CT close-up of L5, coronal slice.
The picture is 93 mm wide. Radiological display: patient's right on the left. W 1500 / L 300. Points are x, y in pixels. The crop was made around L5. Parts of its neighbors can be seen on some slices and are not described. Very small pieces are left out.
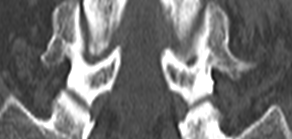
- The slice cuts L5 through both superior articular processes, both laminae with the pars regions and the right inferior articular process.
Right superior articular process of L5: (68, 35).
The left superior articular process of L5 is at (214, 34).
The right lamina and pars region of L5 is at (100, 77).
Left lamina and pars region of L5: (192, 82).
Position of the right inferior articular process of L5: (86, 96).